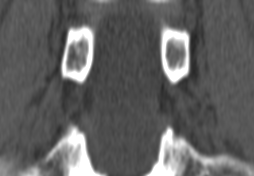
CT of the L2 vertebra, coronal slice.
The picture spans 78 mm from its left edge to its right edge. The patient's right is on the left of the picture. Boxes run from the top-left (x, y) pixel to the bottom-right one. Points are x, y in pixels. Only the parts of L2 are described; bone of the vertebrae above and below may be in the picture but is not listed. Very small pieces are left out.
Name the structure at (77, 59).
The right pedicle of L2.
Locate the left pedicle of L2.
Box (159, 25) to (191, 84).
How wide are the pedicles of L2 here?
On this slice the right pedicle is about 10 mm wide and the left pedicle about 10 mm.